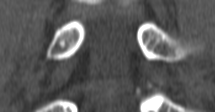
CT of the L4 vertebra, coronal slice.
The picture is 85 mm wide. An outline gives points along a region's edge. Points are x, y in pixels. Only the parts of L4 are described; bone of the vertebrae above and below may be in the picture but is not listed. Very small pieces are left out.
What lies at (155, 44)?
The left pedicle of L4.
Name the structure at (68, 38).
The right pedicle of L4.
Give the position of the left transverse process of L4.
Outline 171,36 179,39 185,45 187,53 183,59 176,60.
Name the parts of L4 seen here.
Both pedicles and the left transverse process.
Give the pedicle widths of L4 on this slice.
Widths on this slice: right pedicle about 12 mm, left pedicle about 13 mm.